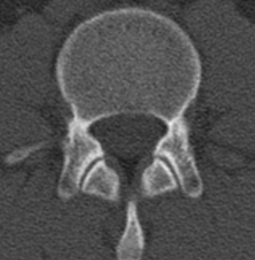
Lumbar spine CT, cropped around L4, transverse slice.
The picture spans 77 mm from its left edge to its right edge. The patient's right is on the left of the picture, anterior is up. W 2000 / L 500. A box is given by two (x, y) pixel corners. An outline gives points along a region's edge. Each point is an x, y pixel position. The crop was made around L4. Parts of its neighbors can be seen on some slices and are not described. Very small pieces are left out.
Of L4, the slice shows the vertebral body, both pedicles, the right transverse process, both superior articular processes and both laminae with the pars regions. On this slice the right pedicle is about 7 mm wide and the left pedicle about 7 mm. The interpedicular distance on this slice is about 22 mm.
The vertebral body of L4 is at box (56, 7)-(203, 116).
Right pedicle of L4: box (65, 101)-(110, 138).
The left pedicle of L4 is at outline (194, 99) (185, 115) (192, 126) (191, 136) (164, 134) (165, 126) (148, 114) (170, 112).
The right transverse process of L4 is at outline (65, 134) (62, 148) (41, 147) (20, 163) (10, 166) (4, 163) (5, 155) (18, 147).
Position of the right superior articular process of L4: box (56, 136)-(106, 198).
Position of the left superior articular process of L4: box (153, 133)-(204, 198).
Right lamina and pars region of L4: outline (70, 137) (80, 137) (82, 139) (78, 140) (75, 142) (74, 148) (71, 150) (71, 152) (69, 154) (69, 156) (70, 158) (68, 159) (67, 163) (62, 170) (62, 166) (63, 165) (63, 156) (62, 155) (62, 150) (61, 148) (64, 146) (64, 140) (66, 138) (69, 138).
The left lamina and pars region of L4 is at outline (174, 135) (190, 136) (192, 144) (196, 150) (196, 162) (193, 161) (185, 144).